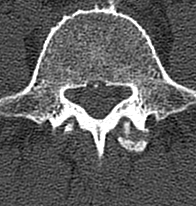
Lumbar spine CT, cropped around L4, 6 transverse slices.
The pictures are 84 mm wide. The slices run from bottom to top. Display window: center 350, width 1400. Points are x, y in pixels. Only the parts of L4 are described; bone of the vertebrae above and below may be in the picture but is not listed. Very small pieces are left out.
Image 1, axial, parts of L4: left inferior articular process of L4 at (126, 142).
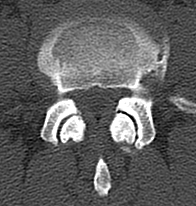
Image 2, axial, parts of L4: right lamina of L4 at (78, 136); left lamina of L4 at (115, 128); right inferior articular process of L4 at (68, 127); left inferior articular process of L4 at (128, 127); spinous process of L4 at (102, 181).
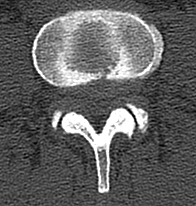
Image 3, axial, parts of L4: vertebral body of L4 at (129, 48); right lamina of L4 at (76, 124); left lamina of L4 at (115, 123); left inferior articular process of L4 at (129, 118); spinous process of L4 at (102, 154).
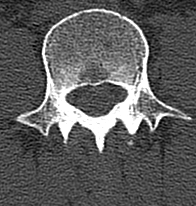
Image 4, axial, parts of L4: vertebral body of L4 at (93, 47); right pedicle of L4 at (54, 100); left pedicle of L4 at (141, 93); right transverse process of L4 at (32, 118); left transverse process of L4 at (162, 109); right lamina and pars region of L4 at (65, 119); left lamina and pars region of L4 at (132, 117); spinous process of L4 at (100, 144).
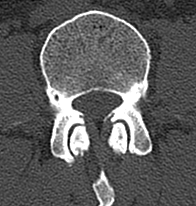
Image 5, axial, parts of L4: vertebral body of L4 at (92, 51); right pedicle of L4 at (56, 102); left pedicle of L4 at (133, 97); right superior articular process of L4 at (59, 148); left superior articular process of L4 at (140, 143); right lamina and pars region of L4 at (57, 113).
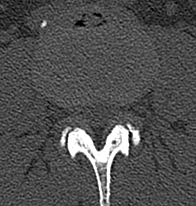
Image 6, axial, parts of L4: right superior articular process of L4 at (64, 132); left superior articular process of L4 at (135, 132).
On image 4 the right pedicle is about 9 mm wide and the left pedicle about 10 mm. The interpedicular distance on image 4 is about 25 mm. The bony canal measures about 13 mm from front to back in the midline. The body is about 46 mm wide and 34 mm deep at mid-height.